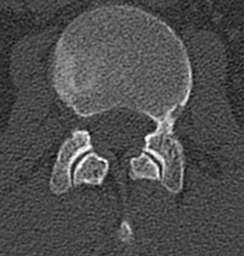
CT close-up of L2, axial slice.
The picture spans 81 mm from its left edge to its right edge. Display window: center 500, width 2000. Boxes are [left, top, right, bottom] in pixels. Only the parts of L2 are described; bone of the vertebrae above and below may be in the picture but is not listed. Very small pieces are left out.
Findings: Of L2, the slice shows the vertebral body, the left pedicle and both superior articular processes.
Position of the vertebral body of L2: box [50, 3, 194, 121].
Position of the left pedicle of L2: box [154, 119, 176, 134].
Position of the right superior articular process of L2: box [48, 132, 94, 195].
The left superior articular process of L2 is at box [142, 131, 185, 196].